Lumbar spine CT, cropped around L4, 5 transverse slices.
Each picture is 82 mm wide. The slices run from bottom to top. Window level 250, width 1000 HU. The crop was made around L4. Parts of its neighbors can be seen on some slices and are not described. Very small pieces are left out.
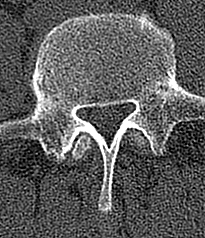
Image 1, axial, parts of L4: both inferior articular processes.
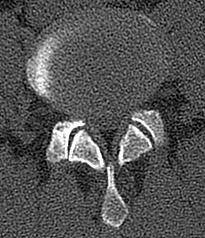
Image 2, axial, parts of L4: the vertebral body, both laminae, both inferior articular processes and the spinous process.
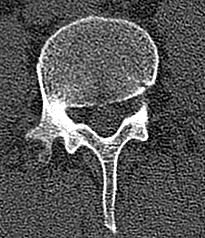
Image 3, axial, parts of L4: the vertebral body, both pedicles, the right transverse process, both laminae with the pars regions and the spinous process.
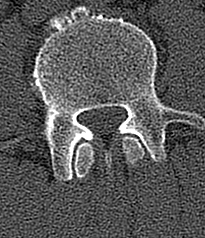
Image 4, axial, parts of L4: the vertebral body, both pedicles, both transverse processes, both superior articular processes, both laminae with the pars regions and the spinous process.
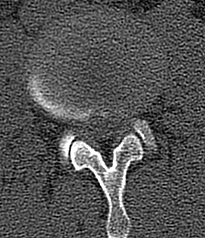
Image 5, axial, parts of L4: both superior articular processes.
On image 4 the right pedicle is about 13 mm wide and the left pedicle about 14 mm. On image 4 the pedicles lie about 19 mm apart. The vertebral body measures about 48 mm across at its waist and 37 mm from front to back.